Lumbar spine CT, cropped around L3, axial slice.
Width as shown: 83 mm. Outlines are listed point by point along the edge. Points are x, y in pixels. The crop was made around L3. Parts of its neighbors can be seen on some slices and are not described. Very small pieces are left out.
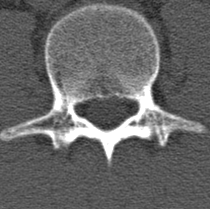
- Parts of L3 on this slice: the vertebral body, both pedicles, both transverse processes, the right superior articular process, both laminae with the pars regions and the spinous process.
- Widths on this slice: right pedicle about 10 mm, left pedicle about 7 mm.
- The interpedicular distance on this slice is about 24 mm.
Vertebral body of L3: outline 93,3 133,9 153,27 160,47 153,95 80,103 53,96 44,62 47,34 61,16.
Position of the right pedicle of L3: outline 53,96 68,98 77,102 76,114 62,114 46,118 45,114 52,106.
The left pedicle of L3 is at outline 149,95 153,95 155,101 165,112 138,111 138,105 132,100.
The right transverse process of L3 is at outline 41,115 46,116 43,134 27,135 6,142 0,139 2,130.
The left transverse process of L3 is at outline 165,113 201,123 208,131 205,133 171,131.
The right superior articular process of L3 is at outline 60,142 70,144 67,151 63,152 55,149.
Right lamina and pars region of L3: outline 61,114 77,114 107,130 109,145 83,137 72,144 61,142 54,149 50,139 43,134 45,122 49,116.
Left lamina and pars region of L3: outline 137,111 165,112 171,131 164,148 155,141 135,137 126,139 119,144 108,144 107,130 116,127.
Spinous process of L3: outline 101,144 106,145 117,144 113,155 112,163 109,166 104,156.